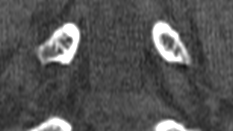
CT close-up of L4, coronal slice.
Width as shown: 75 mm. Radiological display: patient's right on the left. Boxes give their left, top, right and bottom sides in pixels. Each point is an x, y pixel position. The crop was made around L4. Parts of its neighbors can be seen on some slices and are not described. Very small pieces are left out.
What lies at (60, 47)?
The right pedicle of L4.
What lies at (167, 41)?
The left pedicle of L4.
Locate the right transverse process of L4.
Box left=33, top=42, right=44, bottom=64.
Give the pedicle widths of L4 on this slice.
Widths on this slice: right pedicle about 11 mm, left pedicle about 9 mm.